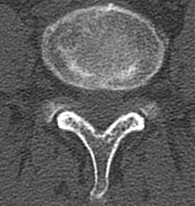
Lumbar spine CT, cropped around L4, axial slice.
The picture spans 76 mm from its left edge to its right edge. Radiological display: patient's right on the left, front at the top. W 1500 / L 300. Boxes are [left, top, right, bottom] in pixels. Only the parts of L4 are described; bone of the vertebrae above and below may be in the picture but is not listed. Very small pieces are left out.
Parts of L4 on this slice: the vertebral body, both laminae and the spinous process.
The vertebral body of L4 is at box [41, 2, 168, 92].
Position of the right lamina of L4: box [56, 109, 101, 149].
Position of the left lamina of L4: box [101, 110, 146, 148].
Spinous process of L4: box [87, 147, 117, 203].